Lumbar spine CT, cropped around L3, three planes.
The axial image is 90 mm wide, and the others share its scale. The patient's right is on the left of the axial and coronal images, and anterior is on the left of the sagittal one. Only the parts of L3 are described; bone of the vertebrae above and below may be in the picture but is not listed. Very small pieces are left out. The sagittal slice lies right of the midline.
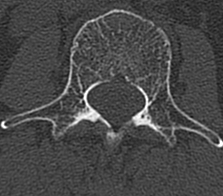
Image 1, axial, parts of L3: the vertebral body, both pedicles, both transverse processes, both superior articular processes and both laminae with the pars regions.
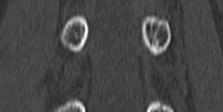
Image 2, coronal, parts of L3: the vertebral body and both pedicles.
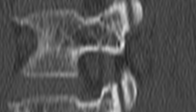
Image 3, sagittal, parts of L3: the vertebral body, the right pedicle, the right superior articular process, the right lamina and pars region and the right inferior articular process.
- Widths on image 1: right pedicle about 10 mm, left pedicle about 11 mm.
- The interpedicular distance on image 1 is about 23 mm.